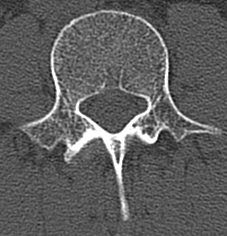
Lumbar spine CT, cropped around L4, transverse slice.
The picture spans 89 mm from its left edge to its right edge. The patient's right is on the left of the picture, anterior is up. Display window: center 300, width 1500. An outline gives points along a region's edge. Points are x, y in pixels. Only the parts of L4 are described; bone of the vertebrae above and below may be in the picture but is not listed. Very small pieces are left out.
Parts of L4 on this slice: the vertebral body, both pedicles, both transverse processes, both laminae with the pars regions and the spinous process. On this slice the right pedicle is about 10 mm wide and the left pedicle about 11 mm.
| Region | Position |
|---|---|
| vertebral body of L4 | outline 98,9 140,15 158,29 169,50 169,85 142,98 114,92 81,99 55,91 49,65 54,39 70,20 |
| right pedicle of L4 | outline 56,91 65,95 85,99 81,103 80,109 86,117 47,120 46,115 54,104 |
| left pedicle of L4 | outline 168,85 175,104 181,112 180,117 138,115 147,106 142,97 |
| right transverse process of L4 | outline 46,116 45,135 40,141 33,142 19,129 24,123 29,123 |
| left transverse process of L4 | outline 181,113 196,121 218,127 223,133 220,135 209,133 186,135 179,117 |
| right lamina and pars region of L4 | outline 87,116 115,133 117,161 113,164 101,142 92,141 72,161 64,158 65,147 61,143 52,152 33,143 44,136 47,120 |
| left lamina and pars region of L4 | outline 136,115 179,117 187,136 177,142 167,131 163,131 153,145 135,137 129,143 125,159 117,160 115,133 |
| spinous process of L4 | outline 120,159 123,159 124,185 130,210 130,220 127,222 121,220 118,188 113,166 |